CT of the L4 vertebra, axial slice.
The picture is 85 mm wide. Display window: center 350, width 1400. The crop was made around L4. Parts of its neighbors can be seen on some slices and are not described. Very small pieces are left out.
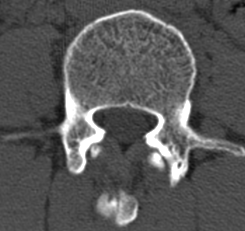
The slice cuts L4 through the vertebral body, both pedicles, both transverse processes, both superior articular processes and both laminae with the pars regions. Widths on this slice: right pedicle about 10 mm, left pedicle about 12 mm.